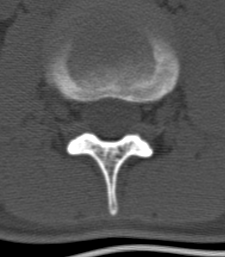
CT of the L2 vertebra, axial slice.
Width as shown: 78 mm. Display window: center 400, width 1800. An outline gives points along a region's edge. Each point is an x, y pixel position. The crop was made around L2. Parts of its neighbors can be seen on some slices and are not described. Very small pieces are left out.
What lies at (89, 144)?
The right lamina of L2.
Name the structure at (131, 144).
The left lamina of L2.
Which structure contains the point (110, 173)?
The spinous process of L2.
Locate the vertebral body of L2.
Outline (153, 34) (170, 42) (181, 66) (177, 87) (160, 101) (79, 104) (65, 100) (47, 81) (49, 61) (67, 40) (73, 41) (72, 54) (84, 60) (84, 66) (90, 58) (96, 58) (91, 60) (92, 66) (117, 66) (147, 55) (151, 50) (147, 36).
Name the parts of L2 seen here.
The vertebral body, both laminae and the spinous process.